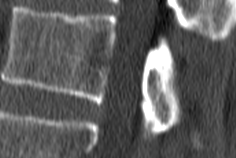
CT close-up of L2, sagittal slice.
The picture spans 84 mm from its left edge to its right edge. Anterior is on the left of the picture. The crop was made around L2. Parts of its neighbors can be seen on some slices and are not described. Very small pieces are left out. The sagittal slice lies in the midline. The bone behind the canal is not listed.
- Parts of L2 on this slice: the vertebral body.
- The body is about 29 mm high at the front, 28 mm centrally and 32 mm at the back.